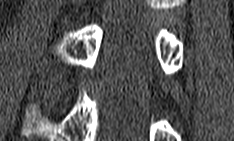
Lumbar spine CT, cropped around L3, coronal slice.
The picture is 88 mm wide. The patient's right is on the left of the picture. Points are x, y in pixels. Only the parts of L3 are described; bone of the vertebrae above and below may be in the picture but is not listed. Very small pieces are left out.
The slice cuts L3 through both pedicles and the right transverse process. The interpedicular distance on this slice is about 21 mm.
{"right pedicle of L3": "(85, 45)", "left pedicle of L3": "(169, 48)", "right transverse process of L3": "(63, 45)"}